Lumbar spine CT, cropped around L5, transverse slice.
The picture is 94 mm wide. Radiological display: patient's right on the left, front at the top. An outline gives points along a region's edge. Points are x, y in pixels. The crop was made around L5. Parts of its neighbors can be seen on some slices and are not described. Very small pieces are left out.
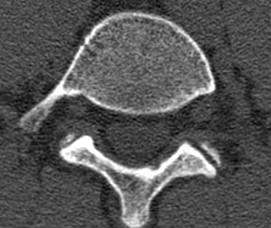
Parts of L5 on this slice: the vertebral body, the right pedicle, the right transverse process, the right lamina and pars region, the left lamina, the left inferior articular process and the spinous process.
Position of the vertebral body of L5: outline 121,10 155,13 186,28 214,66 217,90 174,113 125,116 55,88 79,40.
The right pedicle of L5 is at outline 55,87 79,95 62,96 56,99 52,109 43,110 36,104 33,106 48,90.
The right transverse process of L5 is at outline 37,104 44,110 40,125 35,132 23,134 22,130 16,129 18,119 23,111 27,111.
Position of the right lamina and pars region of L5: outline 79,135 93,137 95,146 106,154 135,164 135,183 115,193 95,171 63,161 60,147.
Left lamina of L5: outline 187,138 191,138 203,151 200,152 197,148 194,153 199,174 174,180 154,197 154,190 151,187 142,188 137,183 135,164 150,164.
The left inferior articular process of L5 is at outline 196,147 218,168 214,181 199,173 193,159.
Position of the spinous process of L5: outline 135,177 143,188 148,186 154,189 154,200 151,203 150,217 144,227 126,227 121,225 118,190 128,183 134,183.